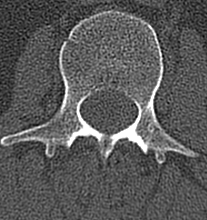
CT of the L2 vertebra, three planes.
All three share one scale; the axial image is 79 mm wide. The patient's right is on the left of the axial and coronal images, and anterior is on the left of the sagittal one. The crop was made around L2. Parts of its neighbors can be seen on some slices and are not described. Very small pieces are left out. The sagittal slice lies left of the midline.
Image 1, axial, parts of L2: the vertebral body, both pedicles, both transverse processes, both laminae with the pars regions and the spinous process.
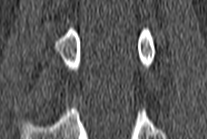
Image 2, coronal, parts of L2: both pedicles.
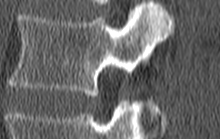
Image 3, sagittal, parts of L2: the vertebral body, the left pedicle, the left superior articular process, the left lamina and pars region and the left inferior articular process.
- On image 1 the right pedicle is about 7 mm wide and the left pedicle about 7 mm.
- On image 1 the pedicles lie about 21 mm apart.
- Midline anteroposterior diameter of the bony canal: about 15 mm.